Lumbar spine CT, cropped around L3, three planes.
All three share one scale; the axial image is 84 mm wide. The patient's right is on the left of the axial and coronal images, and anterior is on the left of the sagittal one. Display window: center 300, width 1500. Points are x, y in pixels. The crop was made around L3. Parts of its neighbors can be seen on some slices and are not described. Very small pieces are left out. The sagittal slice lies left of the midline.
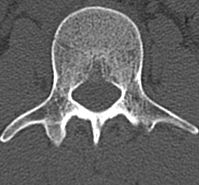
Image 1, axial, parts of L3: vertebral body of L3 at (93, 43); right pedicle of L3 at (58, 93); left pedicle of L3 at (136, 90); right transverse process of L3 at (33, 116); left transverse process of L3 at (162, 115); right superior articular process of L3 at (56, 132); right lamina and pars region of L3 at (56, 111); left lamina and pars region of L3 at (136, 111); spinous process of L3 at (96, 132).
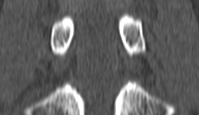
Image 2, coronal, parts of L3: vertebral body of L3 at (124, 17); right pedicle of L3 at (62, 32); left pedicle of L3 at (131, 34).
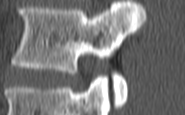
Image 3, sagittal, parts of L3: vertebral body of L3 at (52, 38); left pedicle of L3 at (90, 45); left superior articular process of L3 at (124, 17); left lamina and pars region of L3 at (109, 43); left inferior articular process of L3 at (120, 85).
On image 1 the right pedicle is about 9 mm wide and the left pedicle about 10 mm. On image 1 the pedicles lie about 20 mm apart. Midline anteroposterior diameter of the bony canal: about 13 mm.